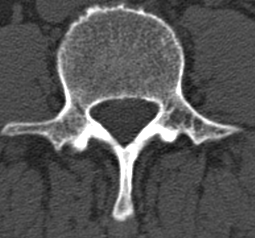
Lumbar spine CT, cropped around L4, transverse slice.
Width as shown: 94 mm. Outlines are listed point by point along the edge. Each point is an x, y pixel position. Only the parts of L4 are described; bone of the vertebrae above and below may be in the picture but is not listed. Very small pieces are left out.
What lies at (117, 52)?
The vertebral body of L4.
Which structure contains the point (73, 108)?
The right pedicle of L4.
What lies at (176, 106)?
The left pedicle of L4.
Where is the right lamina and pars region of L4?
Outline 93,118 100,121 119,143 125,145 125,163 118,164 110,147 95,139 90,140 86,151 73,154 67,146 56,152 43,136 52,128 55,121.
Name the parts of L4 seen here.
The vertebral body, both pedicles, both transverse processes, both laminae with the pars regions and the spinous process.
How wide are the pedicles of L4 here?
Widths on this slice: right pedicle about 10 mm, left pedicle about 11 mm.